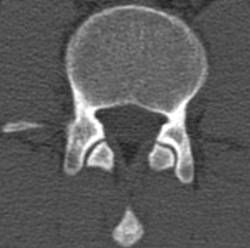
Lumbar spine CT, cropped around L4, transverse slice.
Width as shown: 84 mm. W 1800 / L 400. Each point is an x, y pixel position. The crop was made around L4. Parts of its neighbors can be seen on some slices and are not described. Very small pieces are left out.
Of L4, the slice shows the vertebral body, both pedicles, the right transverse process, both superior articular processes and the right lamina and pars region.
The vertebral body of L4 is at (130, 54).
Position of the right pedicle of L4: (83, 109).
The left pedicle of L4 is at (178, 116).
The right transverse process of L4 is at (12, 127).
Right superior articular process of L4: (86, 135).
The left superior articular process of L4 is at (170, 135).
Right lamina and pars region of L4: (71, 125).